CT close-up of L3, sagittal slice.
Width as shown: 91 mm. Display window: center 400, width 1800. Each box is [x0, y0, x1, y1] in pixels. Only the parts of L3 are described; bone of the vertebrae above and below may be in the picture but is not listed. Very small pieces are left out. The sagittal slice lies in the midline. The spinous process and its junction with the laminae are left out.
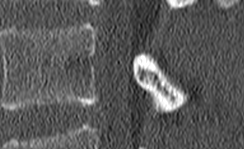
- Of L3, the slice shows the vertebral body.
- Body height: about 32 mm anterior, 28 mm central, 31 mm posterior.
Position of the vertebral body of L3: box [0, 21, 100, 113].